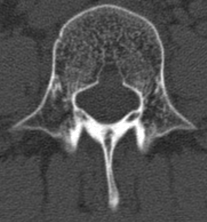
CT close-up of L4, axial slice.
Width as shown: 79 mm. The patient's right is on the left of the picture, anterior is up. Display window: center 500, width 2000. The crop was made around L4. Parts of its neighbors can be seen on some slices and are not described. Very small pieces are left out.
- Of L4, the slice shows the vertebral body, both pedicles, both transverse processes, both superior articular processes, both laminae with the pars regions and the spinous process.
- On this slice the right pedicle is about 12 mm wide and the left pedicle about 12 mm.
- On this slice the pedicles lie about 23 mm apart.